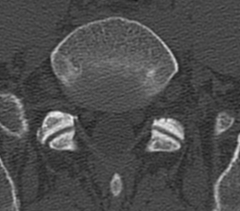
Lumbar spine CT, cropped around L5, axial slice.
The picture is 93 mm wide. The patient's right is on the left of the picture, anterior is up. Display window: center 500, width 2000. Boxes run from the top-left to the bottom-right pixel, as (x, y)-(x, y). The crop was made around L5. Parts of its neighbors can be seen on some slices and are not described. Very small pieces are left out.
Of L5, the slice shows the vertebral body, both laminae, both inferior articular processes and the spinous process.
{"vertebral body of L5": "box (49, 15)-(180, 100)", "right lamina of L5": "box (59, 139)-(77, 152)", "left lamina of L5": "box (146, 140)-(165, 152)", "right inferior articular process of L5": "box (48, 129)-(75, 149)", "left inferior articular process of L5": "box (150, 128)-(181, 151)", "spinous process of L5": "box (108, 173)-(123, 196)"}